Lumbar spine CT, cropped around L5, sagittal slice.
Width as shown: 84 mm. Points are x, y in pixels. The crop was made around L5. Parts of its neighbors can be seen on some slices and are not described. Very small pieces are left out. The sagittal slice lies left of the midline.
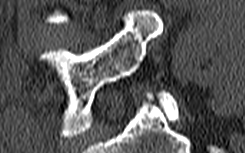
The slice cuts L5 through the vertebral body, the left pedicle, the left superior articular process, the left lamina and pars region and the left inferior articular process.
Position of the vertebral body of L5: (77, 74).
The left pedicle of L5 is at (108, 70).
The left superior articular process of L5 is at (141, 27).
The left lamina and pars region of L5 is at (127, 65).
The left inferior articular process of L5 is at (171, 107).